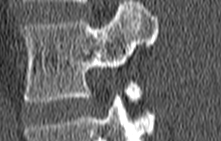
Lumbar spine CT, cropped around L4, sagittal slice.
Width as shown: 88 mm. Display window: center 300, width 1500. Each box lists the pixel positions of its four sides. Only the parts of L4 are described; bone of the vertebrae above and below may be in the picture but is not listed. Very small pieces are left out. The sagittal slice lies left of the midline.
{"vertebral body of L4": "box left=20, top=19, right=92, bottom=102", "left pedicle of L4": "box left=90, top=24, right=111, bottom=70", "left superior articular process of L4": "box left=108, top=0, right=159, bottom=47", "left lamina and pars region of L4": "box left=108, top=29, right=136, bottom=70; box left=123, top=79, right=144, bottom=97", "left inferior articular process of L4": "box left=125, top=92, right=142, bottom=105"}
Parts of L4 on this slice: the vertebral body, the left pedicle, the left superior articular process, the left lamina and pars region and the left inferior articular process.